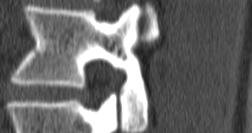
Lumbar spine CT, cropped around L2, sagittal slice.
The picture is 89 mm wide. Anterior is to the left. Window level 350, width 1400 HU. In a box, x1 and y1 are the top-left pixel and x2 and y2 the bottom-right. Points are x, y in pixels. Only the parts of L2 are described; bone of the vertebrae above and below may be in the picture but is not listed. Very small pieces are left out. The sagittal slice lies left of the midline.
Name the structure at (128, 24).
The left superior articular process of L2.
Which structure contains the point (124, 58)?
The left lamina and pars region of L2.
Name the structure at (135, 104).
The left inferior articular process of L2.
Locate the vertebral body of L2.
Box x1=10 y1=5 x2=99 y2=90.